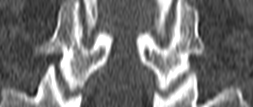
CT of the L5 vertebra, coronal slice.
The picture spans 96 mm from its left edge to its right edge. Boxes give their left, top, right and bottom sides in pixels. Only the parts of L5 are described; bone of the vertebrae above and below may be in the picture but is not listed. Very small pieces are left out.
The right superior articular process of L5 is at box left=54, top=0, right=83, bottom=42.
Position of the left superior articular process of L5: box left=171, top=0, right=200, bottom=42.
Position of the right lamina and pars region of L5: box left=35, top=34, right=114, bottom=78.
The left lamina and pars region of L5 is at box left=137, top=34, right=207, bottom=74.
Right inferior articular process of L5: box left=59, top=65, right=87, bottom=93.
The left inferior articular process of L5 is at box left=156, top=69, right=187, bottom=89.
Parts of L5 on this slice: both superior articular processes, both laminae with the pars regions and both inferior articular processes.